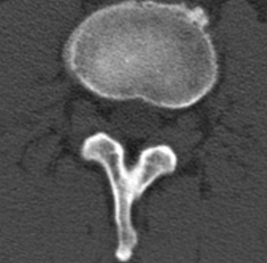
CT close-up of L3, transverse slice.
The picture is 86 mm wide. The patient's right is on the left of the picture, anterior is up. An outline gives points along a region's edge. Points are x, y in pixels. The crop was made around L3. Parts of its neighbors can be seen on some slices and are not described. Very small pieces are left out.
Parts of L3 on this slice: the vertebral body, both laminae and the spinous process.
Position of the vertebral body of L3: outline (126, 0) (185, 2) (207, 12) (220, 73) (195, 105) (173, 111) (106, 100) (66, 72) (61, 51) (71, 31) (91, 12).
Position of the right lamina of L3: outline (100, 131) (118, 140) (125, 148) (126, 164) (132, 170) (130, 187) (110, 187) (102, 167) (81, 156) (81, 150) (87, 144) (85, 139).
Left lamina of L3: outline (159, 143) (170, 144) (177, 152) (179, 163) (176, 171) (160, 177) (148, 188) (130, 188) (131, 167) (137, 161) (139, 152) (149, 145).
Spinous process of L3: outline (112, 186) (146, 188) (133, 208) (133, 218) (139, 238) (132, 259) (128, 262) (119, 262) (114, 257) (117, 238) (113, 220).